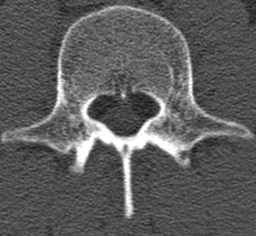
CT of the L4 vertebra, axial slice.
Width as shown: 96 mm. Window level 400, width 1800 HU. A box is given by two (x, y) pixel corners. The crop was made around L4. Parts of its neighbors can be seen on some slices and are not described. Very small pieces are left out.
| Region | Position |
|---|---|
| vertebral body of L4 | box (56, 4)-(193, 102) |
| right pedicle of L4 | box (44, 90)-(102, 125) |
| left pedicle of L4 | box (147, 87)-(205, 121) |
| right transverse process of L4 | box (1, 119)-(48, 144) |
| left transverse process of L4 | box (201, 112)-(254, 140) |
| right superior articular process of L4 | box (69, 149)-(89, 174) |
| left superior articular process of L4 | box (174, 154)-(191, 167) |
| right lamina and pars region of L4 | box (41, 123)-(125, 161) |
| left lamina and pars region of L4 | box (125, 120)-(204, 159) |
| spinous process of L4 | box (121, 159)-(136, 219) |
Parts of L4 on this slice: the vertebral body, both pedicles, both transverse processes, both superior articular processes, both laminae with the pars regions and the spinous process. Widths on this slice: right pedicle about 14 mm, left pedicle about 14 mm. On this slice the pedicles lie about 25 mm apart.